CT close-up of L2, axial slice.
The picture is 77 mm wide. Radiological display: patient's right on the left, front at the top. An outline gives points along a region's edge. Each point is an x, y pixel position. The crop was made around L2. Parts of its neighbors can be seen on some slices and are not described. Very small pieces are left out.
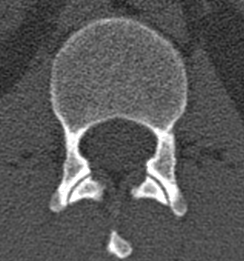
Position of the vertebral body of L2: outline (101, 17) (149, 24) (182, 54) (188, 105) (174, 129) (151, 132) (112, 120) (84, 136) (63, 131) (49, 100) (52, 58) (72, 32).
Position of the right pedicle of L2: outline (64, 131) (84, 135) (78, 148) (66, 148).
Left pedicle of L2: outline (166, 129) (174, 129) (175, 146) (171, 148) (157, 146) (152, 132).
Right superior articular process of L2: outline (68, 152) (80, 152) (88, 159) (91, 176) (81, 180) (75, 186) (69, 198) (70, 203) (63, 211) (52, 212) (49, 209) (49, 199) (60, 183) (64, 155).
Left superior articular process of L2: outline (155, 149) (172, 152) (177, 160) (175, 167) (177, 182) (188, 204) (188, 210) (183, 217) (175, 216) (164, 204) (166, 197) (164, 190) (156, 180) (146, 174) (144, 164).
Findings: Parts of L2 on this slice: the vertebral body, both pedicles and both superior articular processes.